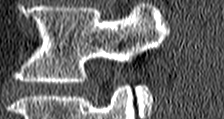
Lumbar spine CT, cropped around L4, sagittal slice.
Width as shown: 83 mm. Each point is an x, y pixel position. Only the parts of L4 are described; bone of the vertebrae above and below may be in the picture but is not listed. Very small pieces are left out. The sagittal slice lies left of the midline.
The vertebral body of L4 is at (68, 36).
Left pedicle of L4: (107, 47).
Position of the left superior articular process of L4: (148, 25).
Left lamina and pars region of L4: (129, 48).
Position of the left inferior articular process of L4: (144, 98).
Findings: Parts of L4 on this slice: the vertebral body, the left pedicle, the left superior articular process, the left lamina and pars region and the left inferior articular process.